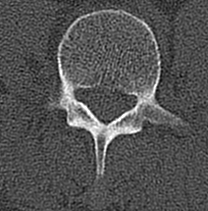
Lumbar spine CT, cropped around L3, transverse slice.
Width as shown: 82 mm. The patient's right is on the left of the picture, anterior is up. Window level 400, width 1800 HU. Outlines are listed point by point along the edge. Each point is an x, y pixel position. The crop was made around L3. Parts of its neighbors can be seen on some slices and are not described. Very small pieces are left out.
Of L3, the slice shows the vertebral body, both pedicles, the left transverse process, both laminae with the pars regions and the spinous process.
The vertebral body of L3 is at outline 103,7 125,8 152,27 163,55 155,93 136,98 61,84 55,54 63,33 78,16.
The right pedicle of L3 is at outline 60,84 77,89 75,95 80,103 51,100.
The left pedicle of L3 is at outline 156,92 157,100 166,110 165,113 154,109 133,108 137,96.
Left transverse process of L3: outline 166,110 182,118 189,127 165,125.
The right lamina and pars region of L3 is at outline 49,100 82,102 89,106 104,123 102,144 94,144 87,131 81,128 69,128 63,111 59,109 47,110 46,105.
Left lamina and pars region of L3: outline 131,108 163,111 166,124 154,125 147,122 142,132 136,135 123,134 109,145 102,144 104,123 108,123.
Spinous process of L3: outline 95,143 109,145 105,174 101,179 96,179.